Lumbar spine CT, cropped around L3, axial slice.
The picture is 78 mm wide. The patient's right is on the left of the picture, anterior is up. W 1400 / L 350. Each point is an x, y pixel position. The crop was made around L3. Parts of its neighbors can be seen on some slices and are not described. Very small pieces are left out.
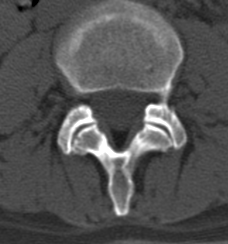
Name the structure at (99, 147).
The right lamina of L3.
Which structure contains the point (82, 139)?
The right inferior articular process of L3.
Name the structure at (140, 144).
The left lamina of L3.
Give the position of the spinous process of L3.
(120, 186).